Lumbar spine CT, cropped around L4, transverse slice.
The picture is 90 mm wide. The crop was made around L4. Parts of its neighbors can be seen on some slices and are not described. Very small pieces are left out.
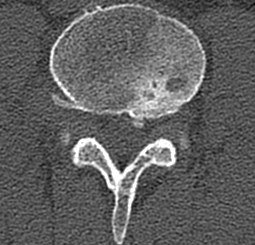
Parts of L4 on this slice: the vertebral body, both laminae and the spinous process.